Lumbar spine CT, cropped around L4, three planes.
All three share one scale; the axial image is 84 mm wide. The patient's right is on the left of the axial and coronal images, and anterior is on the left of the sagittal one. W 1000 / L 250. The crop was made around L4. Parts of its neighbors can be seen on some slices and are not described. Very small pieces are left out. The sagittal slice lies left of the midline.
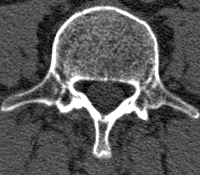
Image 1, axial, parts of L4: the vertebral body, both pedicles, both transverse processes, both laminae with the pars regions and the spinous process.
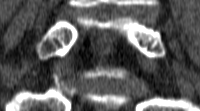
Image 2, coronal, parts of L4: the vertebral body and both pedicles.
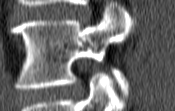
Image 3, sagittal, parts of L4: the vertebral body, the left pedicle, the left superior articular process, the left lamina and pars region and the left inferior articular process.
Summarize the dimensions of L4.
- On image 1 the right pedicle is about 13 mm wide and the left pedicle about 12 mm.
- On image 1 the pedicles lie about 25 mm apart.
- Midline anteroposterior diameter of the bony canal: about 12 mm.